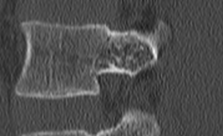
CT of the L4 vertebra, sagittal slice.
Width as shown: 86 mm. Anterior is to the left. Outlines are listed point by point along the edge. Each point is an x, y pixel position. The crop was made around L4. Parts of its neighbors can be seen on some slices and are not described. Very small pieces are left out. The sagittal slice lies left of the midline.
- The slice cuts L4 through the vertebral body, the left pedicle, the left superior articular process and the left lamina and pars region.
Position of the vertebral body of L4: outline 21,19 112,19 100,95 14,96 24,60.
Position of the left pedicle of L4: outline 112,31 129,32 128,49 130,61 126,63 129,65 130,72 126,74 106,73 101,75 101,68 104,66 103,62 108,61 108,40 113,34.
Position of the left superior articular process of L4: outline 159,22 168,24 168,27 165,27 162,30 164,32 168,32 170,36 172,35 172,43 168,41 161,44 160,44 163,45 162,49 151,49 152,42 145,36 152,35 156,24 156,31 157,32 159,30.
The left lamina and pars region of L4 is at outline 129,31 139,32 140,36 150,39 151,48 156,49 159,55 159,63 155,68 144,71 138,76 126,74 130,71 126,63 130,60.